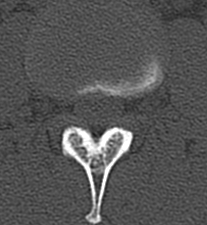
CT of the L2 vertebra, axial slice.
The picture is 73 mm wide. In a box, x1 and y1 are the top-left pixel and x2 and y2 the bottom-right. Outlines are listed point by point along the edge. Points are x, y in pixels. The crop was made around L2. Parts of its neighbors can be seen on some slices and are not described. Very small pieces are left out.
Of L2, the slice shows the vertebral body, both laminae and the spinous process.
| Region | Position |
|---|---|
| vertebral body of L2 | outline 152,54 158,57 164,69 164,78 152,91 130,98 106,97 100,93 86,96 74,94 78,87 93,80 110,79 118,82 133,76 140,69 146,56 |
| right lamina of L2 | box x1=61 y1=126 x2=100 y2=166 |
| left lamina of L2 | box x1=98 y1=127 x2=134 y2=164 |
| spinous process of L2 | box x1=82 y1=164 x2=113 y2=224 |